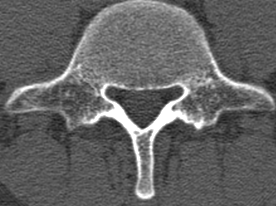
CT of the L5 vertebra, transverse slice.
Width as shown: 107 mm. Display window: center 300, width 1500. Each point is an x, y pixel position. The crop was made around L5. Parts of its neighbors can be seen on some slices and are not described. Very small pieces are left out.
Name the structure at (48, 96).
The right transverse process of L5.
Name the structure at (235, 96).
The left transverse process of L5.
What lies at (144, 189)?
The spinous process of L5.
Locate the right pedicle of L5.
(76, 83).
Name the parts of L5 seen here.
The vertebral body, both pedicles, both transverse processes, both laminae with the pars regions and the spinous process.